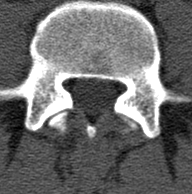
CT close-up of L4, 5 transverse slices.
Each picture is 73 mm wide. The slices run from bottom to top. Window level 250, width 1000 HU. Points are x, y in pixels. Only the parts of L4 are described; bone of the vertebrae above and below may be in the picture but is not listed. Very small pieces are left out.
Image 1, axial, parts of L4: right inferior articular process of L4 at (57, 123); left inferior articular process of L4 at (132, 125).
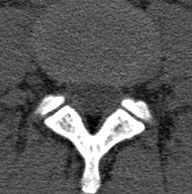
Image 2, axial, parts of L4: right lamina of L4 at (73, 128); left lamina of L4 at (111, 133); right inferior articular process of L4 at (54, 122); left inferior articular process of L4 at (131, 126); spinous process of L4 at (91, 180).
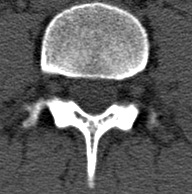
Image 3, axial, parts of L4: vertebral body of L4 at (94, 40); right pedicle of L4 at (56, 99); right lamina and pars region of L4 at (63, 114); left lamina of L4 at (121, 116); spinous process of L4 at (92, 148).
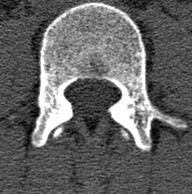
Image 4, axial, parts of L4: vertebral body of L4 at (93, 40); right pedicle of L4 at (52, 88); left pedicle of L4 at (133, 90); left transverse process of L4 at (174, 122); right superior articular process of L4 at (45, 123); left superior articular process of L4 at (143, 138); right lamina and pars region of L4 at (64, 110); left lamina and pars region of L4 at (119, 113).
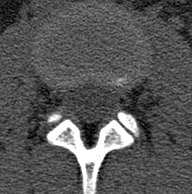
Image 5, axial, parts of L4: right superior articular process of L4 at (55, 117); left superior articular process of L4 at (126, 119).
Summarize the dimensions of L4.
- On image 4 the right pedicle is about 10 mm wide and the left pedicle about 9 mm.
- On image 4 the pedicles lie about 20 mm apart.